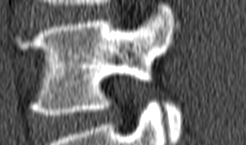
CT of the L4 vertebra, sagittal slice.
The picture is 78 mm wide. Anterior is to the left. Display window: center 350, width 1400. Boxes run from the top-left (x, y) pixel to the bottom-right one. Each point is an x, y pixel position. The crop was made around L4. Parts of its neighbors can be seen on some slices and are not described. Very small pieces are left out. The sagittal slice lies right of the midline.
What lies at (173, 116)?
The right inferior articular process of L4.
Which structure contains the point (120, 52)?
The right pedicle of L4.
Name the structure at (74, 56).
The vertebral body of L4.
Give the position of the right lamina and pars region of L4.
Box (131, 28) to (165, 83).
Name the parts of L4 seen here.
The vertebral body, the right pedicle, the right superior articular process, the right lamina and pars region and the right inferior articular process.